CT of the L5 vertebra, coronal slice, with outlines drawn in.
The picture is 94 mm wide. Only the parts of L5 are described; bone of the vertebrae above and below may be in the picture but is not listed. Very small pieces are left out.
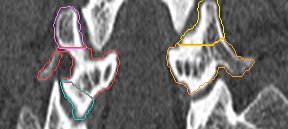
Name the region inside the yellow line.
The left superior articular process of L5.
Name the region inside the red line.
The right lamina and pars region of L5.
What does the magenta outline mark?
The right superior articular process of L5.
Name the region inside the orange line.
The left lamina and pars region of L5.
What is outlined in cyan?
The right inferior articular process of L5.